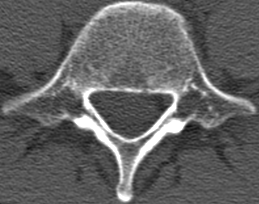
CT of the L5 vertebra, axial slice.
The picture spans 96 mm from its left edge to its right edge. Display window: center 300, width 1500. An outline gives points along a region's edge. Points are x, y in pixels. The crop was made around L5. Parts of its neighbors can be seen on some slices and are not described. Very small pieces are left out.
Vertebral body of L5: outline (118, 0) (161, 2) (180, 12) (207, 73) (171, 95) (111, 90) (93, 95) (55, 75) (84, 22).
The right pedicle of L5 is at outline (54, 74) (93, 93) (91, 101) (47, 101) (44, 84).
The left pedicle of L5 is at outline (207, 73) (215, 90) (206, 93) (206, 102) (172, 102) (171, 94).
Position of the right transverse process of L5: outline (41, 85) (44, 85) (47, 92) (47, 107) (46, 112) (41, 117) (6, 115) (1, 109) (3, 103) (30, 92).
The left transverse process of L5 is at outline (208, 90) (221, 90) (232, 96) (248, 98) (256, 105) (257, 114) (243, 115) (235, 119) (212, 115) (206, 111) (205, 95).
Position of the right lamina and pars region of L5: outline (47, 101) (92, 101) (109, 126) (128, 138) (127, 161) (113, 161) (109, 151) (96, 142) (90, 131) (77, 130) (69, 121) (48, 129) (31, 118) (40, 117) (46, 111).
Left lamina and pars region of L5: outline (171, 102) (206, 102) (209, 113) (227, 120) (214, 131) (191, 122) (181, 135) (168, 135) (144, 163) (127, 161) (128, 138) (149, 128).
Spinous process of L5: outline (115, 161) (143, 163) (135, 174) (134, 198) (130, 203) (119, 203) (115, 195) (115, 179) (117, 177).
Findings: Parts of L5 on this slice: the vertebral body, both pedicles, both transverse processes, both laminae with the pars regions and the spinous process.